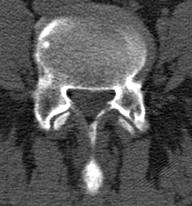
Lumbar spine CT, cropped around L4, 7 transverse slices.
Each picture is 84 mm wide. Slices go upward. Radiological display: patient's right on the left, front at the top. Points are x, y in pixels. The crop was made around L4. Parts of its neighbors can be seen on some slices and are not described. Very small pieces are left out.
Image 1, axial, parts of L4: right inferior articular process of L4 at (61, 120); left inferior articular process of L4 at (124, 126); spinous process of L4 at (92, 175).
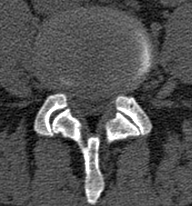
Image 2, axial, parts of L4: vertebral body of L4 at (145, 56); right lamina of L4 at (72, 131); left lamina of L4 at (113, 133); right inferior articular process of L4 at (60, 121); left inferior articular process of L4 at (127, 128); spinous process of L4 at (94, 182).
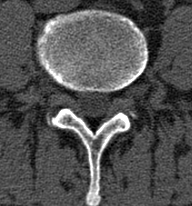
Image 3, axial, parts of L4: vertebral body of L4 at (91, 50); right lamina of L4 at (65, 119); left lamina of L4 at (120, 123); spinous process of L4 at (94, 154).
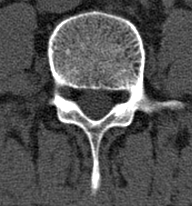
Image 4, axial, parts of L4: vertebral body of L4 at (96, 50); right pedicle of L4 at (57, 95); left pedicle of L4 at (136, 92); left transverse process of L4 at (173, 104); right lamina and pars region of L4 at (69, 113); left lamina and pars region of L4 at (122, 115); spinous process of L4 at (95, 180).
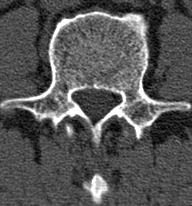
Image 5, axial, parts of L4: vertebral body of L4 at (99, 50); right pedicle of L4 at (57, 90); left pedicle of L4 at (135, 93); right transverse process of L4 at (31, 104); left transverse process of L4 at (157, 108); left superior articular process of L4 at (139, 129); right lamina and pars region of L4 at (53, 110); left lamina and pars region of L4 at (140, 112).
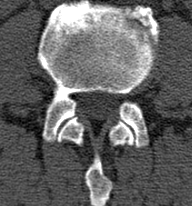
Image 6, axial, parts of L4: vertebral body of L4 at (87, 47); right pedicle of L4 at (61, 92); right superior articular process of L4 at (60, 111); left superior articular process of L4 at (128, 112).
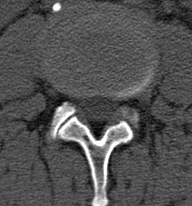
Image 7, axial, parts of L4: right superior articular process of L4 at (63, 112); left superior articular process of L4 at (134, 119).
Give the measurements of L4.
Summary: Widths on image 5: right pedicle about 11 mm, left pedicle about 11 mm. On image 5 the pedicles lie about 21 mm apart. The bony canal measures about 14 mm from front to back in the midline. The vertebral body measures about 42 mm across at its waist and 35 mm from front to back.